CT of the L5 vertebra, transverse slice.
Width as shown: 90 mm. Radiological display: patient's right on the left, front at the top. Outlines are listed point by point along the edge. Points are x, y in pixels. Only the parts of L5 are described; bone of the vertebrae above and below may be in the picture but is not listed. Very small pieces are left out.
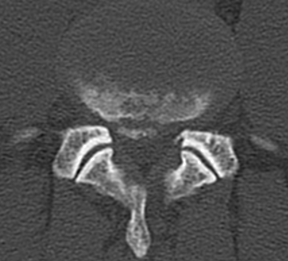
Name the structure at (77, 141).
The right superior articular process of L5.
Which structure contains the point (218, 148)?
The left superior articular process of L5.
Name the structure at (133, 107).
The vertebral body of L5.
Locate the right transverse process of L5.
Outline 29,126 56,126 60,127 61,133 44,134 35,140 15,145 11,141 14,133.